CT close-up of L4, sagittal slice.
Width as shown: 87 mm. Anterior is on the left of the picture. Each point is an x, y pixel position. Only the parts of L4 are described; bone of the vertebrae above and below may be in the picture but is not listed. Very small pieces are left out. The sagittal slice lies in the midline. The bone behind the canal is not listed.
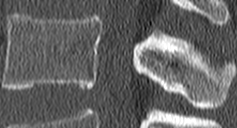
Parts of L4 on this slice: the vertebral body. Body height: about 29 mm anterior, 24 mm central, 27 mm posterior.
{"vertebral body of L4": "(39, 52)"}